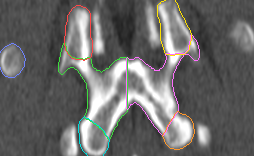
CT close-up of L2, coronal slice, with regions outlined in color.
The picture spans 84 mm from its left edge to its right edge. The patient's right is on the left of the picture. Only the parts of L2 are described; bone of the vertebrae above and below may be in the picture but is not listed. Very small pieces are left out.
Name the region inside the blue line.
The right transverse process of L2.
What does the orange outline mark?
The left inferior articular process of L2.
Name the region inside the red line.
The right superior articular process of L2.
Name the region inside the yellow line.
The left superior articular process of L2.
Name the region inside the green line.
The right lamina and pars region of L2.
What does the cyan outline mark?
The right inferior articular process of L2.